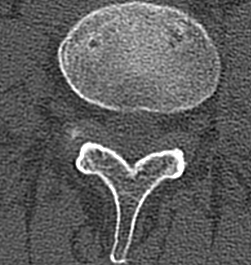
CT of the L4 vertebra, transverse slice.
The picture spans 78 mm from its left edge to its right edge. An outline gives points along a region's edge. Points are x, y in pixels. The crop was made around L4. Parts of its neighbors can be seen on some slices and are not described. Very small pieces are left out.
Findings: The slice cuts L4 through the vertebral body, both laminae and the spinous process.
The vertebral body of L4 is at outline 124,0 179,6 206,26 222,78 202,109 115,115 87,108 64,87 55,48 70,26.
Position of the right lamina of L4: outline 85,142 99,143 130,162 129,184 106,187 100,179 77,173 77,152.
Position of the left lamina of L4: outline 166,148 179,148 185,155 185,169 179,178 157,188 129,184 130,163.
The spinous process of L4 is at outline 106,184 156,186 141,211 127,254 128,263 111,263 109,260 116,212.